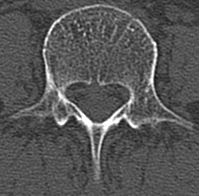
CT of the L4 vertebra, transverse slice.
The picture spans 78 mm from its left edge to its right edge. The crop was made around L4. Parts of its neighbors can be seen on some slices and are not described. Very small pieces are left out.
- Parts of L4 on this slice: the vertebral body, both pedicles, both transverse processes, both laminae with the pars regions and the spinous process.
- On this slice the right pedicle is about 9 mm wide and the left pedicle about 11 mm.
- The interpedicular distance on this slice is about 24 mm.